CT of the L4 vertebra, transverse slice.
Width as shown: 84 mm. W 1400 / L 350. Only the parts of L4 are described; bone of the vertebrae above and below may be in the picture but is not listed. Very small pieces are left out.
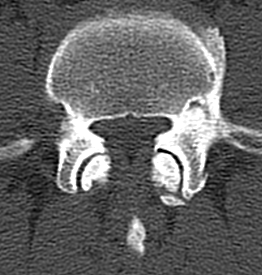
- The slice cuts L4 through both laminae, both inferior articular processes and the spinous process.